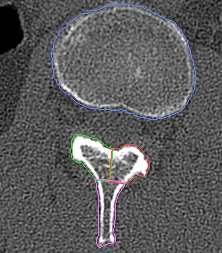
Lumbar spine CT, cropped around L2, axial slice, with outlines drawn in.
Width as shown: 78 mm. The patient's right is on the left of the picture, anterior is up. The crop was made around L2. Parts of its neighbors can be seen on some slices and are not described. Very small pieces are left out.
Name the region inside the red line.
The left lamina of L2.
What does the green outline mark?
The right lamina of L2.
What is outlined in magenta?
The spinous process of L2.
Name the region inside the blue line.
The vertebral body of L2.